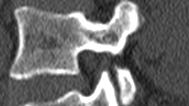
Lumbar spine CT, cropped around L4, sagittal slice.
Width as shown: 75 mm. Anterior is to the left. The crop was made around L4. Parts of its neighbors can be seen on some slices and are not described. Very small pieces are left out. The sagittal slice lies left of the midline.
- Parts of L4 on this slice: the vertebral body, the left pedicle, the left superior articular process, the left lamina and pars region and the left inferior articular process.